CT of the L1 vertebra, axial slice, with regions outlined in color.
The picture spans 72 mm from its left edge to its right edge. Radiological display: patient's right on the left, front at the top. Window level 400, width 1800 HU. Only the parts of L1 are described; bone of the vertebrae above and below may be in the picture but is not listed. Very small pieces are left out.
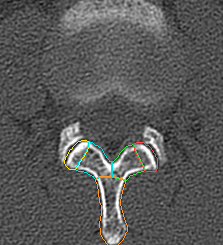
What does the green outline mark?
The left lamina of L1.
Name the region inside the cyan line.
The right lamina of L1.
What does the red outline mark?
The left inferior articular process of L1.
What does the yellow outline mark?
The right inferior articular process of L1.
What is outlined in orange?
The spinous process of L1.